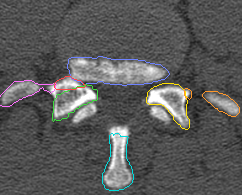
CT of the L5 vertebra, transverse slice, with colored outlines.
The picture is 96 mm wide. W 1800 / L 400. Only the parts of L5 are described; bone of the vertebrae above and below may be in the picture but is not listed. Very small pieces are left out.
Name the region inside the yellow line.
The left superior articular process of L5.
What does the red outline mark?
The right pedicle of L5.
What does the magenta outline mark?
The right transverse process of L5.
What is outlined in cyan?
The spinous process of L5.
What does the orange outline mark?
The left transverse process of L5.
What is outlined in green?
The right superior articular process of L5.
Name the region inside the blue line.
The vertebral body of L5.